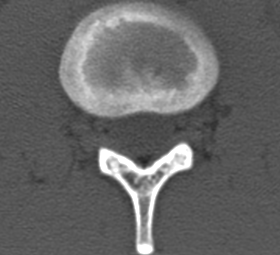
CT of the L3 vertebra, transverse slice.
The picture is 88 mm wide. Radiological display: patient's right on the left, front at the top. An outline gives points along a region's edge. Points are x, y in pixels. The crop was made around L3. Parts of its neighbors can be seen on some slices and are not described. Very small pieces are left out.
Findings: Of L3, the slice shows the vertebral body, both laminae and the spinous process.
Position of the vertebral body of L3: outline 125,0 190,18 214,45 220,79 195,110 110,121 85,115 64,95 56,64 73,24, except outline 157,38 164,40 169,51 175,51 172,62 180,70 178,75 155,75 151,69 135,69 130,58 122,55 122,51 134,50 133,45 138,41 145,44 144,40 149,40 150,44 154,44.
Right lamina of L3: outline 101,146 129,156 143,167 143,183 119,184 111,177 103,175 97,168 96,159.
Position of the left lamina of L3: outline 178,142 188,142 192,147 194,166 189,171 179,172 165,183 143,183 143,167 147,167.
Spinous process of L3: outline 160,181 164,184 157,198 154,213 155,251 153,254 138,254 134,244 135,224 132,204 120,183.